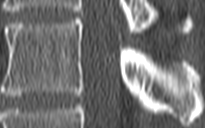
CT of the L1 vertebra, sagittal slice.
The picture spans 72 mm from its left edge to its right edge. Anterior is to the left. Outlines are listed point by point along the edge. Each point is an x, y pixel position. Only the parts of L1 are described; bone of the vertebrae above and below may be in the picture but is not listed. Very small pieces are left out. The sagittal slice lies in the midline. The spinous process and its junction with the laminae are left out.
Of L1, the slice shows the vertebral body. The bony canal measures about 13 mm from front to back in the midline.
Vertebral body of L1: outline 78,16 83,21 82,96 44,92 42,88 4,96 6,24 17,19 23,24 60,24.